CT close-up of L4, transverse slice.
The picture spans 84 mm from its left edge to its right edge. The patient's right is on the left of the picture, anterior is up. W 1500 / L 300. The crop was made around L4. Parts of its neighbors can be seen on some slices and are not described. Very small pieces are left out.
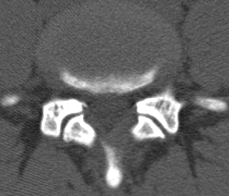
Parts of L4 on this slice: the right lamina, both inferior articular processes and the spinous process.